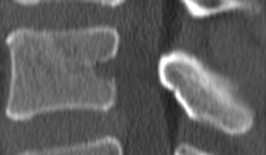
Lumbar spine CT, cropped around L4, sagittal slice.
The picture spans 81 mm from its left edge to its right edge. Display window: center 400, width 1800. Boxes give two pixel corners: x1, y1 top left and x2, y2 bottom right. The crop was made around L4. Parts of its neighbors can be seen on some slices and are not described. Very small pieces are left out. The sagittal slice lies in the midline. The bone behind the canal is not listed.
Of L4, the slice shows the vertebral body. Body height: about 29 mm anterior, 25 mm central, 28 mm posterior. Midline anteroposterior diameter of the bony canal: about 13 mm.
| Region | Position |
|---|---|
| vertebral body of L4 | box x1=4 y1=25 x2=121 y2=124 |